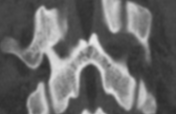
Lumbar spine CT, cropped around L4, coronal slice.
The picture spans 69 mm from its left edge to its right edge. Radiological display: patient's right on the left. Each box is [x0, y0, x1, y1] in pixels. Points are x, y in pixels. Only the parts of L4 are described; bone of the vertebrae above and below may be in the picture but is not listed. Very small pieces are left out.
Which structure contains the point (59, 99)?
The right inferior articular process of L4.
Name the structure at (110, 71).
The left lamina and pars region of L4.
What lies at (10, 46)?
The right transverse process of L4.
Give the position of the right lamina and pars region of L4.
Box [22, 34, 91, 100].